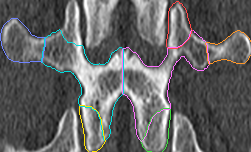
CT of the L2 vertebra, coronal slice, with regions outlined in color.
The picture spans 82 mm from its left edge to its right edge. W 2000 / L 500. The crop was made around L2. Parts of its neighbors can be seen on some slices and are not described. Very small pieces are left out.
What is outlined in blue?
The right transverse process of L2.
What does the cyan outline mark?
The right lamina and pars region of L2.
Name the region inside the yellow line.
The right inferior articular process of L2.
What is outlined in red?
The left superior articular process of L2.
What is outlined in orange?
The left transverse process of L2.
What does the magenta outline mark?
The left lamina and pars region of L2.
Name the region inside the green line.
The left inferior articular process of L2.